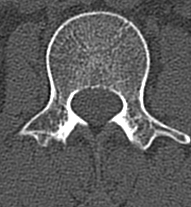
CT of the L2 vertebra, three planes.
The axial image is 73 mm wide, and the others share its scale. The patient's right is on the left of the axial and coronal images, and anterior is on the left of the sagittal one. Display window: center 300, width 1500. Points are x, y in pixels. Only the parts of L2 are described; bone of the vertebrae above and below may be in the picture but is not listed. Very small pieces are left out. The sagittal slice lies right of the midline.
Image 1, axial, parts of L2: vertebral body of L2 at (99, 50); right pedicle of L2 at (57, 102); left pedicle of L2 at (134, 104); right transverse process of L2 at (29, 128); left transverse process of L2 at (163, 130); left superior articular process of L2 at (135, 143); right lamina and pars region of L2 at (50, 125); left lamina and pars region of L2 at (141, 126).
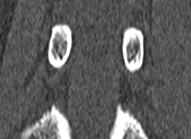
Image 2, coronal, parts of L2: right pedicle of L2 at (60, 41); left pedicle of L2 at (133, 52).
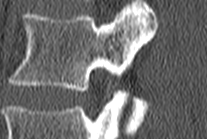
Image 3, sagittal, parts of L2: vertebral body of L2 at (58, 53); right pedicle of L2 at (101, 55); right superior articular process of L2 at (136, 24); right lamina and pars region of L2 at (123, 56); right inferior articular process of L2 at (139, 106).
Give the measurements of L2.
On image 1 the right pedicle is about 9 mm wide and the left pedicle about 8 mm. On image 1 the pedicles lie about 19 mm apart.